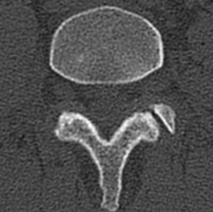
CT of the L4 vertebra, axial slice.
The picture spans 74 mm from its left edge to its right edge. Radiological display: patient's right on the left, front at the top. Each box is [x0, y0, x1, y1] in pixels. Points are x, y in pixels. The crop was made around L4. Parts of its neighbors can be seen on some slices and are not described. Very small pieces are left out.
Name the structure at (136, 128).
The left lamina of L4.
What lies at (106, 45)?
The vertebral body of L4.
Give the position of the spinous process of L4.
Box [94, 159, 127, 211].
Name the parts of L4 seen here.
The vertebral body, both laminae, the left inferior articular process and the spinous process.